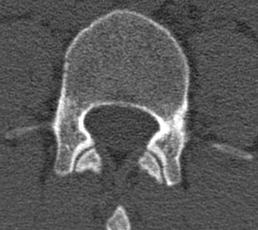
CT of the L4 vertebra, axial slice.
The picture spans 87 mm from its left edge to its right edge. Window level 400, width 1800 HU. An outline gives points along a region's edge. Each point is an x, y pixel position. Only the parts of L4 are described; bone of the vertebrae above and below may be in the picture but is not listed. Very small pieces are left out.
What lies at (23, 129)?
The right transverse process of L4.
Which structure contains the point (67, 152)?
The right superior articular process of L4.
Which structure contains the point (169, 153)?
The left superior articular process of L4.
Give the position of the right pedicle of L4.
Outline 59,101 87,109 85,123 53,121.
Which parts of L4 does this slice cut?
The vertebral body, both pedicles, both transverse processes, both superior articular processes and both laminae with the pars regions.
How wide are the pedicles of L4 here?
Widths on this slice: right pedicle about 10 mm, left pedicle about 9 mm.